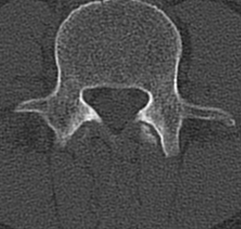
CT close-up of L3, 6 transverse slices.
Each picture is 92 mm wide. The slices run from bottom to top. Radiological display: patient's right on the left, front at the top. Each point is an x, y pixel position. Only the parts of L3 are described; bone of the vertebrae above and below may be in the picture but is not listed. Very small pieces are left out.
Image 1, axial, parts of L3: left inferior articular process of L3 at (145, 132).
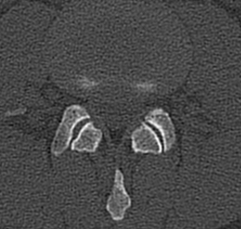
Image 2, axial, parts of L3: right lamina of L3 at (91, 146); left lamina of L3 at (139, 144); right inferior articular process of L3 at (86, 132); left inferior articular process of L3 at (154, 141); spinous process of L3 at (118, 201).
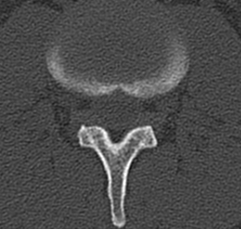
Image 3, axial, parts of L3: vertebral body of L3 at (175, 66); right lamina of L3 at (95, 137); left lamina of L3 at (142, 137); spinous process of L3 at (117, 172).
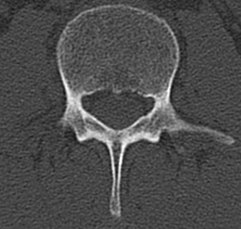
Image 4, axial, parts of L3: vertebral body of L3 at (117, 48); right pedicle of L3 at (73, 107); left pedicle of L3 at (165, 109); left transverse process of L3 at (220, 137); right lamina and pars region of L3 at (85, 128); left lamina and pars region of L3 at (144, 128); spinous process of L3 at (116, 157).
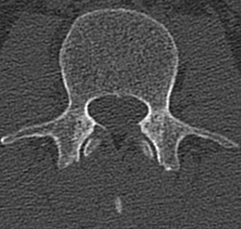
Image 5, axial, parts of L3: vertebral body of L3 at (113, 51); right pedicle of L3 at (73, 109); left pedicle of L3 at (163, 111); right transverse process of L3 at (46, 129); left transverse process of L3 at (189, 130); right superior articular process of L3 at (68, 153); left superior articular process of L3 at (167, 155); right lamina and pars region of L3 at (66, 127); left lamina and pars region of L3 at (172, 128).
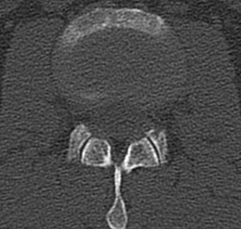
Image 6, axial, parts of L3: vertebral body of L3 at (100, 19); right superior articular process of L3 at (80, 133); left superior articular process of L3 at (159, 137).
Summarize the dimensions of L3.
On image 5 the right pedicle is about 9 mm wide and the left pedicle about 9 mm. On image 5 the pedicles lie about 22 mm apart. Midline anteroposterior diameter of the bony canal: about 14 mm. The vertebral body measures about 45 mm across at its waist and 34 mm from front to back.